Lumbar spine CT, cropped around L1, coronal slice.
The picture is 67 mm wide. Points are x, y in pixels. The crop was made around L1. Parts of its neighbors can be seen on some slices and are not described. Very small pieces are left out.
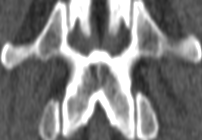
Of L1, the slice shows both transverse processes, both superior articular processes, both laminae with the pars regions and both inferior articular processes.
Right transverse process of L1: (11, 55).
The left transverse process of L1 is at (189, 48).
Position of the right superior articular process of L1: (57, 26).
Left superior articular process of L1: (142, 25).
The right lamina and pars region of L1 is at (82, 89).
Left lamina and pars region of L1: (115, 72).
Position of the right inferior articular process of L1: (68, 126).
The left inferior articular process of L1 is at (128, 128).